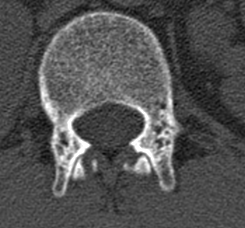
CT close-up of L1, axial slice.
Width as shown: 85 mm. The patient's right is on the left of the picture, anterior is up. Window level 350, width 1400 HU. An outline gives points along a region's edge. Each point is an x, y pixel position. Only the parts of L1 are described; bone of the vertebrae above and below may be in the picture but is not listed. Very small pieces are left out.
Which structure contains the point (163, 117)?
The left pedicle of L1.
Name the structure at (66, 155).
The right superior articular process of L1.
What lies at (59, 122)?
The right pedicle of L1.
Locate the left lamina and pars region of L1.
Outline (143, 127) (170, 132) (179, 130) (172, 158) (161, 147) (158, 147) (150, 133) (140, 133).
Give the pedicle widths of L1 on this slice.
Widths on this slice: right pedicle about 7 mm, left pedicle about 11 mm.